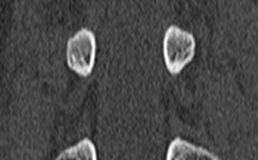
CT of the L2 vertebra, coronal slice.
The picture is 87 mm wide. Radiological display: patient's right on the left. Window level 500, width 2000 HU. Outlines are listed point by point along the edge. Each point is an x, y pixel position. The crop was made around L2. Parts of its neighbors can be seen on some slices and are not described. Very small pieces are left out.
The slice cuts L2 through both pedicles. On this slice the right pedicle is about 11 mm wide and the left pedicle about 11 mm. On this slice the pedicles lie about 23 mm apart.
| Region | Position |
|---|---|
| right pedicle of L2 | outline 80,28 93,31 97,41 94,70 85,77 72,73 65,60 66,40 |
| left pedicle of L2 | outline 168,25 179,25 196,38 193,60 177,76 168,73 163,61 162,38 |